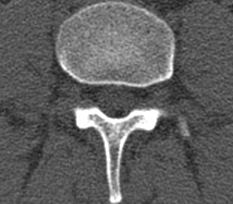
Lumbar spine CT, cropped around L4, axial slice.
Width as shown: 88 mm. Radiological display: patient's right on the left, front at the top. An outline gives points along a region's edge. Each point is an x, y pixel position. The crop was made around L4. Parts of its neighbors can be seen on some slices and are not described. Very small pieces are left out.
- Of L4, the slice shows the vertebral body, both laminae and the spinous process.
The vertebral body of L4 is at outline (105, 0) (138, 4) (170, 25) (177, 39) (171, 79) (146, 89) (87, 86) (61, 70) (53, 52) (59, 24) (82, 6).
Position of the right lamina of L4: outline (95, 106) (107, 115) (117, 118) (115, 146) (104, 146) (94, 129) (81, 130) (76, 127) (74, 108).
The left lamina of L4 is at outline (154, 107) (164, 111) (156, 128) (152, 132) (136, 131) (129, 136) (124, 146) (115, 146) (117, 118) (121, 118) (133, 109).
The spinous process of L4 is at outline (120, 145) (124, 146) (121, 160) (121, 192) (123, 200) (120, 203) (109, 203) (105, 173) (105, 146).